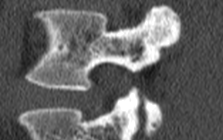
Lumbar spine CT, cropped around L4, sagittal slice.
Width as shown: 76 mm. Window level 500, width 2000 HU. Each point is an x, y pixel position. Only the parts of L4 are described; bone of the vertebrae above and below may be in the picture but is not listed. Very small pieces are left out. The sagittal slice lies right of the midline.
Vertebral body of L4: (75, 38).
Right pedicle of L4: (114, 52).
Right superior articular process of L4: (161, 27).
Right lamina and pars region of L4: (137, 58).
Right inferior articular process of L4: (153, 115).
- Parts of L4 on this slice: the vertebral body, the right pedicle, the right superior articular process, the right lamina and pars region and the right inferior articular process.